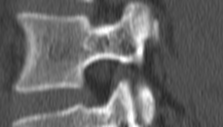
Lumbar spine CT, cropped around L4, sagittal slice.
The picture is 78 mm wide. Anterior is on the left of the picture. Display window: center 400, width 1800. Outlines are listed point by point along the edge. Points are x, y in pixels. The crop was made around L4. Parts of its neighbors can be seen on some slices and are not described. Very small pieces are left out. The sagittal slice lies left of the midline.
Of L4, the slice shows the vertebral body, the left pedicle, the left superior articular process, the left lamina and pars region and the left inferior articular process.
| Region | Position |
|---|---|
| vertebral body of L4 | outline (21, 10) (89, 16) (80, 42) (81, 58) (89, 65) (83, 88) (14, 92) (27, 60) (26, 35) (16, 20) |
| left pedicle of L4 | outline (88, 22) (94, 27) (116, 22) (116, 62) (102, 59) (88, 66) (81, 59) (80, 41) |
| left superior articular process of L4 | outline (129, 2) (140, 2) (151, 7) (151, 33) (146, 42) (140, 39) (120, 38) (116, 22) |
| left lamina and pars region of L4 | outline (116, 25) (122, 39) (141, 39) (145, 42) (142, 67) (137, 64) (121, 65) (116, 62) |
| left inferior articular process of L4 | outline (139, 83) (150, 86) (155, 96) (155, 115) (148, 126) (140, 115) (138, 95) (135, 91) |